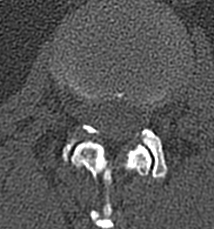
Lumbar spine CT, cropped around L1, transverse slice.
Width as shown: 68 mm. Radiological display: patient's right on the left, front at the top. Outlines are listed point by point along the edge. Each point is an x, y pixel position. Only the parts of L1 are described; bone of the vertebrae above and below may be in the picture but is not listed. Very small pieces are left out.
- Parts of L1 on this slice: the vertebral body, both laminae, both inferior articular processes and the spinous process.
The vertebral body of L1 is at outline 60,65 63,65 71,72 71,76 77,80 79,87 82,90 83,90 87,95 91,97 84,96 80,92 78,92 74,89 72,89 66,83 60,83 59,80 57,78 57,76 59,76 63,73 63,71 62,69 60,68.
The right lamina of L1 is at outline 91,141 100,142 105,147 105,179 102,174 94,177 84,167 78,168 75,165.
Position of the left lamina of L1: outline 129,149 135,152 141,176 123,168.
The right inferior articular process of L1 is at outline 87,140 91,141 89,146 76,164 63,160 64,154 68,154 69,157 77,144.
The left inferior articular process of L1 is at outline 137,145 145,146 152,155 153,165 148,175 142,175 138,167 133,150.
The spinous process of L1 is at outline 106,192 113,205 112,217 115,227 99,228 93,224 90,212 100,209.